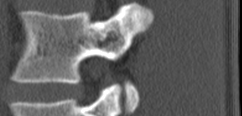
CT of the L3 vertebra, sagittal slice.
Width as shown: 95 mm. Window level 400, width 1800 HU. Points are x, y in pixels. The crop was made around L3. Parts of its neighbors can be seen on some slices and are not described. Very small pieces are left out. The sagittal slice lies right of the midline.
Vertebral body of L3: (53, 51).
Right pedicle of L3: (95, 46).
Right superior articular process of L3: (132, 18).
The right lamina and pars region of L3 is at (118, 43).
Right inferior articular process of L3: (132, 98).
Of L3, the slice shows the vertebral body, the right pedicle, the right superior articular process, the right lamina and pars region and the right inferior articular process.